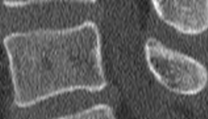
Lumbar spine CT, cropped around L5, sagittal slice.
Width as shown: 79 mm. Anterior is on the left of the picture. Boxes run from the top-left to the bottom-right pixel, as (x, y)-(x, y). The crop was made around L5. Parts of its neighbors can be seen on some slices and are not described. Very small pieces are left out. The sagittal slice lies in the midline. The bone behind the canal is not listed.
The slice cuts L5 through the vertebral body. Body height: about 29 mm anterior, 24 mm central, 28 mm posterior. The bony canal measures about 16 mm from front to back in the midline.
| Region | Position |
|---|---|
| vertebral body of L5 | box (1, 20)-(110, 107) |